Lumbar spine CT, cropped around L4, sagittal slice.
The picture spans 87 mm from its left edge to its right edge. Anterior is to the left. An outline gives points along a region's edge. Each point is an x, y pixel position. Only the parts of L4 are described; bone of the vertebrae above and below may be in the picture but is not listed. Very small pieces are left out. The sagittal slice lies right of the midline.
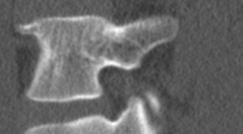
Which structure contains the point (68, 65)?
The vertebral body of L4.
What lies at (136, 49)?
The right lamina and pars region of L4.
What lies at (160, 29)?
The right superior articular process of L4.
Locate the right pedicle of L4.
Outline 115,24 123,25 123,43 120,44 123,45 123,71 120,69 105,69 104,57 101,54 113,38 111,35 114,33 112,30 116,27.